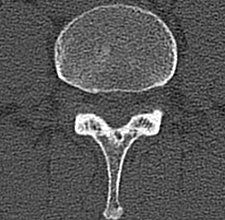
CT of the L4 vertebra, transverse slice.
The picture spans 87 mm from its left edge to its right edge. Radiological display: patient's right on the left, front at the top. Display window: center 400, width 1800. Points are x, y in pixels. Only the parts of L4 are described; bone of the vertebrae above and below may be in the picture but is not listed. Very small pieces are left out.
Position of the vertebral body of L4: (110, 48).
Right lamina of L4: (86, 125).
Position of the left lamina of L4: (149, 124).
Spinous process of L4: (115, 163).
- The slice cuts L4 through the vertebral body, both laminae and the spinous process.